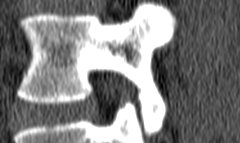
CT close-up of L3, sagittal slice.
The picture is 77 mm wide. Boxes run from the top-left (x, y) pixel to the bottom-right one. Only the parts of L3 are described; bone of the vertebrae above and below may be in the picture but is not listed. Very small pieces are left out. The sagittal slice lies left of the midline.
{"vertebral body of L3": "box (16, 13) to (102, 103)", "left pedicle of L3": "box (92, 24) to (121, 72)", "left superior articular process of L3": "box (118, 2) to (176, 49)", "left lamina and pars region of L3": "box (118, 25) to (165, 102)", "left inferior articular process of L3": "box (139, 100) to (167, 136)"}
Parts of L3 on this slice: the vertebral body, the left pedicle, the left superior articular process, the left lamina and pars region and the left inferior articular process.